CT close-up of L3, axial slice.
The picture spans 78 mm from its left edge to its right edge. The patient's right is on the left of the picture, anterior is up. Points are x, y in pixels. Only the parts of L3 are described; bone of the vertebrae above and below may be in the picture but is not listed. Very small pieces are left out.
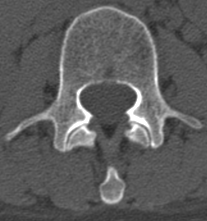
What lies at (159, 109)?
The left lamina and pars region of L3.
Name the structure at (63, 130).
The right superior articular process of L3.
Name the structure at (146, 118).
The left superior articular process of L3.
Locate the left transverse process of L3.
(190, 121).
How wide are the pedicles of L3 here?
Widths on this slice: right pedicle about 9 mm, left pedicle about 10 mm.